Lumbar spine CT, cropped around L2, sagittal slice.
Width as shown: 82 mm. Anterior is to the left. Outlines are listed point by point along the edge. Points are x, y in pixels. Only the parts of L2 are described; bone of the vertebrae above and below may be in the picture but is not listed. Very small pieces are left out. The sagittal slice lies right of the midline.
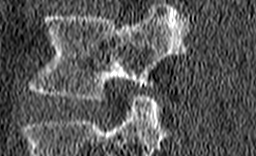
- The slice cuts L2 through the vertebral body, the right pedicle, the right superior articular process and the right lamina and pars region.
The vertebral body of L2 is at outline 51,13 98,14 126,24 114,57 115,79 106,85 107,104 57,102 23,91 25,81 51,55 42,22.
Right pedicle of L2: outline 126,24 138,24 135,82 115,79 113,74 115,52.
Right superior articular process of L2: outline 164,1 175,4 189,19 185,54 167,57 151,47 143,35 139,24 142,17 152,2.
Position of the right lamina and pars region of L2: outline 138,24 147,42 155,49 167,54 164,62 152,74 152,87 139,87 135,83.